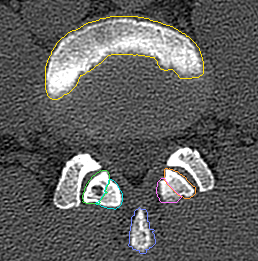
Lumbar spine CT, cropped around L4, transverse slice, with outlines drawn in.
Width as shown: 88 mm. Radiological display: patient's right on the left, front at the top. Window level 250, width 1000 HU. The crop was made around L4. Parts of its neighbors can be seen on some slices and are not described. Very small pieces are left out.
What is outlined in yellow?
The vertebral body of L4.
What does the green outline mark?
The right inferior articular process of L4.
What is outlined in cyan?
The right lamina of L4.
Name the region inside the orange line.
The left inferior articular process of L4.
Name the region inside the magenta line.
The left lamina of L4.
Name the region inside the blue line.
The spinous process of L4.